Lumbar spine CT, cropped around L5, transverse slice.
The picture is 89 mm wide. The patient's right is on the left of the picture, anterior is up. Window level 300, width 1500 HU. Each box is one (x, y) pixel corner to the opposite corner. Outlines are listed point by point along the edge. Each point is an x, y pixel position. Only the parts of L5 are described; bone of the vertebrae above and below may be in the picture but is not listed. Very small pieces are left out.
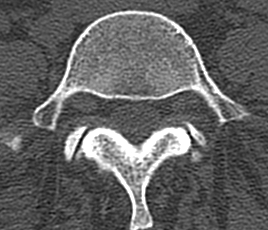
Position of the vertebral body of L5: box (62, 9) to (213, 101).
Right pedicle of L5: outline 63,79 81,92 63,102 67,103 61,108 57,121 34,121 33,114 37,107 42,106 49,99.
The left pedicle of L5 is at box (193, 78) to (222, 109).
The left transverse process of L5 is at box (221, 95) to (249, 122).
Right lamina and pars region of L5: box (92, 126) to (137, 171).
Position of the left lamina and pars region of L5: box (136, 125) to (182, 170).
The right inferior articular process of L5 is at box (76, 129) to (92, 160).
The left inferior articular process of L5 is at box (180, 126) to (191, 154).
The spinous process of L5 is at box (112, 168) to (156, 229).
Findings: The slice cuts L5 through the vertebral body, both pedicles, the left transverse process, both laminae with the pars regions, both inferior articular processes and the spinous process.